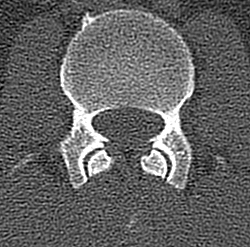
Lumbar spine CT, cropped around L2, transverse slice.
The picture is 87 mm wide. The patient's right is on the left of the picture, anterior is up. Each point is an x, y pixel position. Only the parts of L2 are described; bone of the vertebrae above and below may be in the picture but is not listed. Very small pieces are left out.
- The slice cuts L2 through the vertebral body, both pedicles, both superior articular processes and both laminae with the pars regions.
Position of the vertebral body of L2: (124, 57).
Right pedicle of L2: (78, 124).
Position of the left pedicle of L2: (173, 123).
Position of the right superior articular process of L2: (81, 144).
Position of the left superior articular process of L2: (169, 142).
Right lamina and pars region of L2: (62, 148).
Position of the left lamina and pars region of L2: (186, 143).